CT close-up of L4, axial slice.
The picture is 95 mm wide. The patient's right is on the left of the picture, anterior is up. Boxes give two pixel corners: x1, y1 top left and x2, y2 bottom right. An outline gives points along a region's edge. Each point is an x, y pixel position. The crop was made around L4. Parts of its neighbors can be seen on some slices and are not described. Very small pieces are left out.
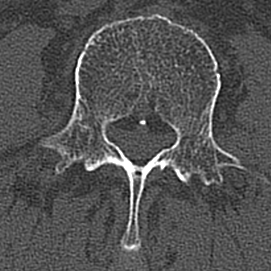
Of L4, the slice shows the vertebral body, both pedicles, both transverse processes, both laminae with the pars regions and the spinous process. Widths on this slice: right pedicle about 13 mm, left pedicle about 13 mm.
{"vertebral body of L4": "box x1=72 y1=14 x2=222 y2=132", "right pedicle of L4": "box x1=64 y1=114 x2=108 y2=140", "left pedicle of L4": "box x1=171 y1=128 x2=221 y2=149", "right transverse process of L4": "box x1=35 y1=129 x2=65 y2=154", "left transverse process of L4": "outline 216,147 232,153 248,166 266,177 270,187 266,187 258,179 244,170 220,167", "right lamina and pars region of L4": "box x1=54 y1=136 x2=137 y2=184", "left lamina and pars region of L4": "box x1=136 y1=146 x2=224 y2=186", "spinous process of L4": "box x1=118 y1=183 x2=145 y2=252"}